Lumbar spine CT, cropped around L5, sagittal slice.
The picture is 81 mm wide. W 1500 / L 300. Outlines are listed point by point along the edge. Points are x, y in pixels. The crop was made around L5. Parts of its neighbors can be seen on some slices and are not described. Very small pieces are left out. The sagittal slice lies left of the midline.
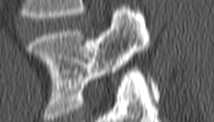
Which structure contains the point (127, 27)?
The left superior articular process of L5.
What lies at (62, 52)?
The vertebral body of L5.
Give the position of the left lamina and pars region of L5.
Outline 109,36 113,37 115,47 149,47 149,50 135,55 130,63 116,72 116,76 107,76.
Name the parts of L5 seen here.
The vertebral body, the left pedicle, the left superior articular process, the left lamina and pars region and the left inferior articular process.